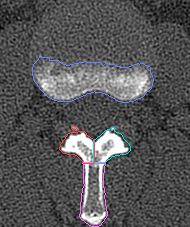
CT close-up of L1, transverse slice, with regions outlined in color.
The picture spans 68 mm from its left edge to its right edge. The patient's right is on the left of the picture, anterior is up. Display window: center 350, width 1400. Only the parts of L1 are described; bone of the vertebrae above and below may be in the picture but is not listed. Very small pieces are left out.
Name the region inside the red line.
The right lamina of L1.
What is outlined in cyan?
The left lamina of L1.
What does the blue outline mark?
The vertebral body of L1.
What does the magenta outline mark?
The spinous process of L1.